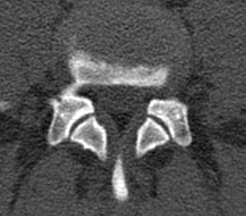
Lumbar spine CT, cropped around L4, transverse slice.
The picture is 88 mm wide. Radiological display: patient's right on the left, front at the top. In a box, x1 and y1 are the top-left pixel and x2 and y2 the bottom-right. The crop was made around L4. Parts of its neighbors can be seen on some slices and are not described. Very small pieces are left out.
Position of the right lamina of L4: box x1=82 y1=122 x2=109 y2=161.
The left lamina of L4 is at box x1=135 y1=122 x2=157 y2=158.
Position of the right inferior articular process of L4: box x1=69 y1=115 x2=98 y2=146.
Position of the left inferior articular process of L4: box x1=144 y1=117 x2=170 y2=146.
The spinous process of L4 is at box x1=111 y1=161 x2=129 y2=202.
The slice cuts L4 through both laminae, both inferior articular processes and the spinous process.